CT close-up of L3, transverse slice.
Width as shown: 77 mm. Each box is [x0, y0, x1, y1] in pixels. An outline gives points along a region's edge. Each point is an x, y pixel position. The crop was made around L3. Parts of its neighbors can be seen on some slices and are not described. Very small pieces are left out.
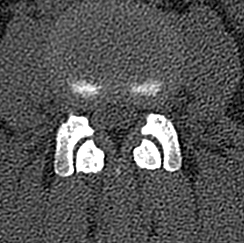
{"right lamina of L3": "box [88, 148, 105, 173]", "left lamina of L3": "outline 137,146 141,156 153,170 139,168 135,164 133,150", "right inferior articular process of L3": "box [76, 139, 97, 173]", "left inferior articular process of L3": "box [138, 138, 162, 169]"}
Parts of L3 on this slice: both laminae and both inferior articular processes.